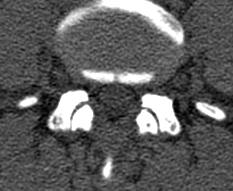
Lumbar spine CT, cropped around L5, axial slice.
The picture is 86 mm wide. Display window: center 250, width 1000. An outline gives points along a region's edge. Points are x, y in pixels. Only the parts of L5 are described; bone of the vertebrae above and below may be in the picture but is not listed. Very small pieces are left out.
Of L5, the slice shows the vertebral body, both transverse processes and both superior articular processes.
{"vertebral body of L5": "outline 91,68 154,71 156,80 152,84 140,84 138,86 97,86 82,79 81,70", "right transverse process of L5": "outline 19,97 38,97 38,104 31,110 20,111 16,108", "left transverse process of L5": "outline 197,101 215,102 226,112 226,119 219,122 210,121 195,109", "right superior articular process of L5": "outline 68,89 86,89 89,101 81,103 73,112 69,132 53,132 46,127 47,117 60,94", "left superior articular process of L5": "outline 146,92 159,93 173,100 175,112 181,121 179,137 160,133 155,115 148,108 140,106 140,97"}